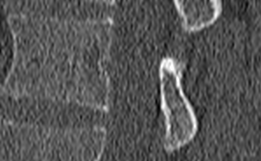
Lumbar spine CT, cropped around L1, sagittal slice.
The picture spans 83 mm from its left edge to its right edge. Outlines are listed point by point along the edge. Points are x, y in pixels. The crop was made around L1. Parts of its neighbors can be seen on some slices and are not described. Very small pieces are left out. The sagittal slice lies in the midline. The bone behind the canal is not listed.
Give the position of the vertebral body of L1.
Outline 10,14 59,21 112,14 112,111 54,109 0,93 12,60.
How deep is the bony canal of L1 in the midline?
The bony canal measures about 15 mm from front to back in the midline.